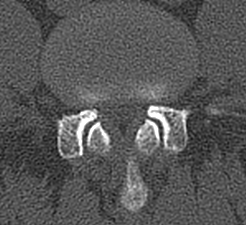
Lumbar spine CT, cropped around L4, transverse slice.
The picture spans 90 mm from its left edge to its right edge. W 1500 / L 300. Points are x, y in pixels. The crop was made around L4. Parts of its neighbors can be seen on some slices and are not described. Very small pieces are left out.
Of L4, the slice shows both laminae, both inferior articular processes and the spinous process.
Right lamina of L4: (105, 142).
Position of the left lamina of L4: (141, 141).
Position of the right inferior articular process of L4: (93, 136).
Left inferior articular process of L4: (151, 129).
Spinous process of L4: (134, 193).